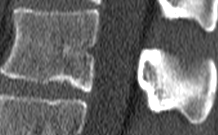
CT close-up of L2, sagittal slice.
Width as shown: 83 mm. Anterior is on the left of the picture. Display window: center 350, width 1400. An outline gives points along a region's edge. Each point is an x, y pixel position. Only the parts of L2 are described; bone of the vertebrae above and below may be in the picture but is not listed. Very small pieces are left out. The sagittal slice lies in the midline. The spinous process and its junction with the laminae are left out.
{"vertebral body of L2": "outline (93, 0) (103, 3) (100, 6) (101, 29) (93, 51) (92, 93) (64, 83) (34, 85) (0, 73) (13, 41) (14, 6) (73, 11) (94, 7)"}
Of L2, the slice shows the vertebral body. Body height: about 28 mm anterior, 27 mm central, 35 mm posterior. The bony canal measures about 17 mm from front to back in the midline.